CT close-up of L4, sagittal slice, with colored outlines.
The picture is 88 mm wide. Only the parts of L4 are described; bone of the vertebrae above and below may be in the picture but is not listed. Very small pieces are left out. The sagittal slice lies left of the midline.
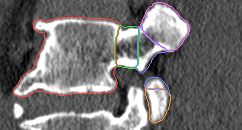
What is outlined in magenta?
The left superior articular process of L4.
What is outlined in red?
The vertebral body of L4.
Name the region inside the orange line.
The left inferior articular process of L4.
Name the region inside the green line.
The left pedicle of L4.
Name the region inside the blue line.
The left lamina and pars region of L4.